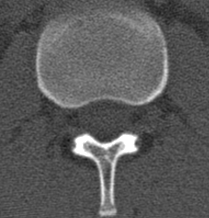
Lumbar spine CT, cropped around L1, axial slice.
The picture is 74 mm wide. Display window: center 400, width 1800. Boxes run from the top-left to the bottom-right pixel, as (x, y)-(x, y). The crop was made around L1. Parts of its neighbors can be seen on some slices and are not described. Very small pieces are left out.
Findings: Parts of L1 on this slice: the vertebral body, both laminae and the spinous process.
The vertebral body of L1 is at box (34, 5)-(170, 109).
The right lamina of L1 is at box (72, 132)-(106, 160).
Position of the left lamina of L1: box (106, 132)-(140, 159).
The spinous process of L1 is at box (93, 158)-(118, 217).